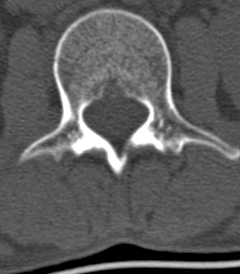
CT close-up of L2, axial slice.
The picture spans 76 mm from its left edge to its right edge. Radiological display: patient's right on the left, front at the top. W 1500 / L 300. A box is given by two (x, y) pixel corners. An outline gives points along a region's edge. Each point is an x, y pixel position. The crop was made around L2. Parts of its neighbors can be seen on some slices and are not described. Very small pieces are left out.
The vertebral body of L2 is at box (52, 8)-(173, 106).
The right pedicle of L2 is at box (60, 102)-(87, 124).
The left pedicle of L2 is at box (142, 93)-(187, 123).
Right transverse process of L2: box (20, 136)-(45, 160).
The left transverse process of L2 is at outline (187, 122) (239, 147) (239, 160) (229, 161) (207, 147) (193, 144) (187, 131).
Position of the right lamina and pars region of L2: box (43, 122)-(117, 167).
The left lamina and pars region of L2 appears in 2 pieces: box (116, 153)-(128, 166); box (128, 121)-(192, 155).
Of L2, the slice shows the vertebral body, both pedicles, both transverse processes and both laminae with the pars regions. On this slice the right pedicle is about 7 mm wide and the left pedicle about 9 mm.